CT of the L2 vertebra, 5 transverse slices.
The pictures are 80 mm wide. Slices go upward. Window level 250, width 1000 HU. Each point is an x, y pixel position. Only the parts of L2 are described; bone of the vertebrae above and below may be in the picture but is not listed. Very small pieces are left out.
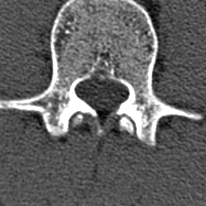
Image 1, axial, parts of L2: left inferior articular process of L2 at (125, 124).
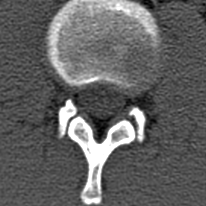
Image 2, axial, parts of L2: right lamina of L2 at (84, 138); left lamina of L2 at (117, 135); right inferior articular process of L2 at (72, 127); left inferior articular process of L2 at (133, 136); spinous process of L2 at (91, 194).
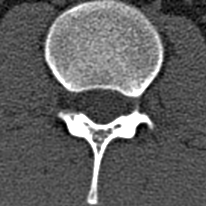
Image 3, axial, parts of L2: vertebral body of L2 at (108, 45); right lamina of L2 at (79, 125); left lamina of L2 at (125, 126); spinous process of L2 at (98, 152).
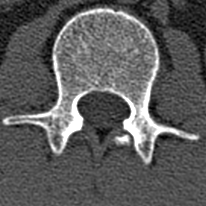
Image 4, axial, parts of L2: vertebral body of L2 at (102, 49); right pedicle of L2 at (64, 101); left pedicle of L2 at (138, 106); right transverse process of L2 at (38, 119); left transverse process of L2 at (163, 129); right superior articular process of L2 at (58, 141); left superior articular process of L2 at (143, 146); right lamina and pars region of L2 at (73, 120); left lamina and pars region of L2 at (145, 122).
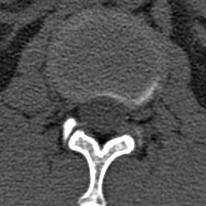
Image 5, axial, parts of L2: right superior articular process of L2 at (70, 123).
Widths on image 4: right pedicle about 8 mm, left pedicle about 8 mm. The interpedicular distance on image 4 is about 20 mm.